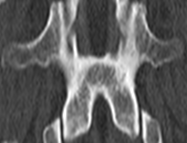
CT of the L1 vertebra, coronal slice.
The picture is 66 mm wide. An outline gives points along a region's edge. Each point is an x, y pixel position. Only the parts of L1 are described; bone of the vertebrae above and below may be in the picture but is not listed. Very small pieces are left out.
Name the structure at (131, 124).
The left inferior articular process of L1.
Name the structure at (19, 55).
The right transverse process of L1.
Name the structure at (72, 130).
The right inferior articular process of L1.
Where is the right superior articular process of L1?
Outline 52,2 64,3 66,18 71,22 73,36 66,47 51,46 42,33.
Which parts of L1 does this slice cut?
Both transverse processes, both superior articular processes, both laminae with the pars regions and both inferior articular processes.